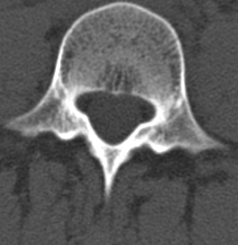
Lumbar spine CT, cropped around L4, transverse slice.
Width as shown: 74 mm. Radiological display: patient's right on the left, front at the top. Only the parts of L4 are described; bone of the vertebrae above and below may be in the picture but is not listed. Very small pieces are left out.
- Of L4, the slice shows the vertebral body, both pedicles, both transverse processes, both laminae with the pars regions and the spinous process.
- Widths on this slice: right pedicle about 10 mm, left pedicle about 11 mm.
- The interpedicular distance on this slice is about 23 mm.